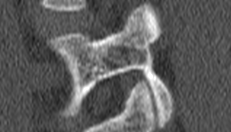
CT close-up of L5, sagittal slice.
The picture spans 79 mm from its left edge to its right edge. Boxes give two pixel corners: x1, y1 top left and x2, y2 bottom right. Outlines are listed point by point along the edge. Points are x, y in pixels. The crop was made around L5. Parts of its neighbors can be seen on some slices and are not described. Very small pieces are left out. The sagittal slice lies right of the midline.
- Parts of L5 on this slice: the vertebral body, the right pedicle, the right superior articular process, the right lamina and pars region and the right inferior articular process.
Position of the vertebral body of L5: box x1=46 y1=31 x2=95 y2=119.
Position of the right pedicle of L5: box x1=90 y1=33 x2=128 y2=87.
Position of the right superior articular process of L5: box x1=116 y1=2 x2=162 y2=49.
Position of the right lamina and pars region of L5: outline 128,37 138,40 140,46 153,49 153,65 156,67 154,72 169,90 154,82 146,84 146,80 138,75 138,69 127,72.
Position of the right inferior articular process of L5: box x1=150 y1=82 x2=175 y2=127.